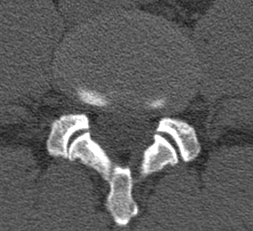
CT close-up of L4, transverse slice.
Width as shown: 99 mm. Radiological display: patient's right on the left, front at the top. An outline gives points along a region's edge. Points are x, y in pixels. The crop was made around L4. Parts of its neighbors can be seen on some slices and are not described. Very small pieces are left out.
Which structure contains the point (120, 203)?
The spinous process of L4.
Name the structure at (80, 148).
The right inferior articular process of L4.
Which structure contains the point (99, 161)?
The right lamina of L4.
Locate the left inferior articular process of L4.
Outline 156,133 168,138 175,146 179,158 175,167 164,167 154,153 152,144.